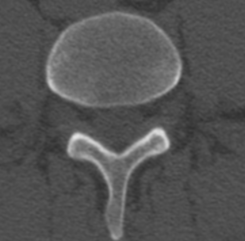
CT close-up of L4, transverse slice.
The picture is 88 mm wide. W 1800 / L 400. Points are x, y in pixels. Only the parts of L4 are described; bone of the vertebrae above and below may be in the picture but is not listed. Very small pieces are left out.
The vertebral body of L4 is at (107, 60).
Position of the right lamina of L4: (82, 147).
The left lamina of L4 is at (156, 142).
Spinous process of L4: (116, 179).
The slice cuts L4 through the vertebral body, both laminae and the spinous process.